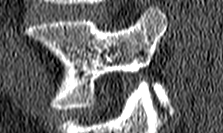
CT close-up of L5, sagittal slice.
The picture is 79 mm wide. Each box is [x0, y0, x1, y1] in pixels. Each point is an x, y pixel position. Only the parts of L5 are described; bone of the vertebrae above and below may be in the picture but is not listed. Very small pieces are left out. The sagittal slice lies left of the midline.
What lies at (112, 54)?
The left pedicle of L5.
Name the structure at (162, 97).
The left inferior articular process of L5.
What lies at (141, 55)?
The left lamina and pars region of L5.
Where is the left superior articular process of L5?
Box [128, 8, 168, 45].
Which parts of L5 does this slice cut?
The vertebral body, the left pedicle, the left superior articular process, the left lamina and pars region and the left inferior articular process.